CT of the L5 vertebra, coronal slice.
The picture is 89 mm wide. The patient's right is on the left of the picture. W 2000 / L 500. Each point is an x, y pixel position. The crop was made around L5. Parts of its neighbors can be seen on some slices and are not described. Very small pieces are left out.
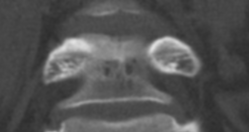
- Of L5, the slice shows the vertebral body, both pedicles and the left transverse process.
Vertebral body of L5: (106, 52).
The right pedicle of L5 is at (62, 62).
Position of the left pedicle of L5: (170, 56).
The left transverse process of L5 is at (197, 65).